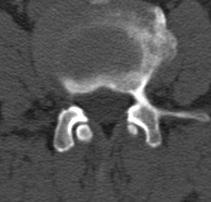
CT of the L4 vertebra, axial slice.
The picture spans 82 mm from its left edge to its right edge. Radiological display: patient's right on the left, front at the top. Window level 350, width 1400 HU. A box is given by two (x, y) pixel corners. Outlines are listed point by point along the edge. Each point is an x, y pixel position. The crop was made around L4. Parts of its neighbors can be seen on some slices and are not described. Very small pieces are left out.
- Parts of L4 on this slice: the vertebral body, the left pedicle, the left transverse process, both superior articular processes and the left lamina and pars region.
The vertebral body of L4 is at box (58, 5)-(177, 95).
Position of the left pedicle of L4: box (131, 90)-(151, 104).
The left transverse process of L4 is at box (160, 109)-(210, 122).
Right superior articular process of L4: box (53, 105)-(87, 153).
Position of the left superior articular process of L4: box (127, 103)-(163, 148).
Left lamina and pars region of L4: outline (138, 103) (147, 103) (148, 104) (151, 103) (153, 105) (159, 108) (160, 109) (160, 112) (163, 117) (162, 117) (160, 120) (160, 125) (156, 119) (154, 117) (153, 114) (151, 112) (151, 110) (149, 109) (149, 108) (146, 105) (142, 105) (141, 104).